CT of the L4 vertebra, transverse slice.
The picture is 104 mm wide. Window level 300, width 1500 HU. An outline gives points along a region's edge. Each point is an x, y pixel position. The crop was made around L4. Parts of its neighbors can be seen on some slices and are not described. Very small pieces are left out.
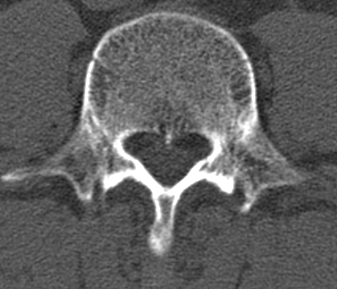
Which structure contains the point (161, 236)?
The spinous process of L4.
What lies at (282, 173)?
The left transverse process of L4.
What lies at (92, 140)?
The right pedicle of L4.
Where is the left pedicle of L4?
Outline (258, 123) (275, 149) (267, 157) (252, 153) (210, 152) (210, 145) (205, 138) (220, 131).
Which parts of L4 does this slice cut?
The vertebral body, both pedicles, both transverse processes, both laminae with the pars regions and the spinous process.
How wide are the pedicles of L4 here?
Widths on this slice: right pedicle about 16 mm, left pedicle about 16 mm.